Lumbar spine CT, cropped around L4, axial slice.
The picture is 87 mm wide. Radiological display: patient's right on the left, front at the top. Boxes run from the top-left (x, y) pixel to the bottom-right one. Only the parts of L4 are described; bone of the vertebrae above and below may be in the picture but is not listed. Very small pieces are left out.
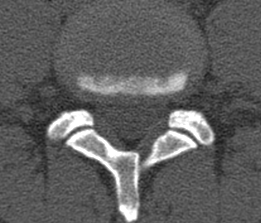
Findings: Of L4, the slice shows both laminae, both inferior articular processes and the spinous process.
The right lamina of L4 is at box (86, 134) to (129, 166).
The left lamina of L4 is at box (127, 134) to (176, 168).
The right inferior articular process of L4 is at box (66, 129) to (98, 156).
Position of the left inferior articular process of L4: box (165, 129) to (197, 156).
Position of the spinous process of L4: box (106, 165) to (141, 222).